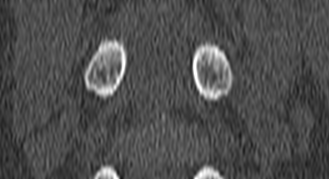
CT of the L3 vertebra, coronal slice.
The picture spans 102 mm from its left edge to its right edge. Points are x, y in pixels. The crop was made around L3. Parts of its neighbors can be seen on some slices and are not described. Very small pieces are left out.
The slice cuts L3 through both pedicles. Widths on this slice: right pedicle about 13 mm, left pedicle about 13 mm. On this slice the pedicles lie about 21 mm apart.
Right pedicle of L3: (104, 73).
Left pedicle of L3: (212, 73).